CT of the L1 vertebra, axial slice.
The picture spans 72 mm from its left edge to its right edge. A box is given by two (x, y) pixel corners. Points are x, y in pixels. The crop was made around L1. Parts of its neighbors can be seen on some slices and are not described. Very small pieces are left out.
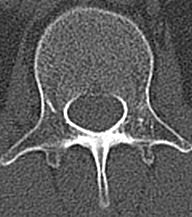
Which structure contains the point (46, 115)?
The right pedicle of L1.
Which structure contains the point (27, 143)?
The right transverse process of L1.
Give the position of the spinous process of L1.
Box (91, 151)-(110, 208).